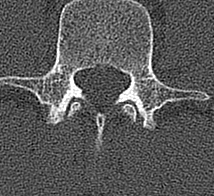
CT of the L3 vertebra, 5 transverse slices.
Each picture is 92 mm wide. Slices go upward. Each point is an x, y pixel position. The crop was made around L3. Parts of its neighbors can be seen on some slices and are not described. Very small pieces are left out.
Image 1, axial, parts of L3: left inferior articular process of L3 at (128, 109).
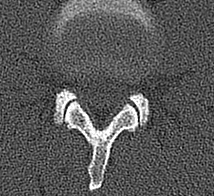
Image 2, axial, parts of L3: right lamina of L3 at (82, 122); left lamina of L3 at (119, 123); right inferior articular process of L3 at (74, 108); left inferior articular process of L3 at (131, 114); spinous process of L3 at (101, 151).
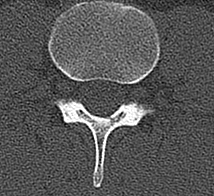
Image 3, axial, parts of L3: vertebral body of L3 at (89, 41); right lamina of L3 at (73, 111); left lamina of L3 at (129, 115); spinous process of L3 at (100, 141).
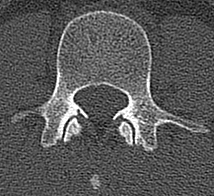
Image 4, axial, parts of L3: vertebral body of L3 at (97, 48); right pedicle of L3 at (59, 93); left pedicle of L3 at (143, 96); right transverse process of L3 at (18, 116); left transverse process of L3 at (166, 117); right superior articular process of L3 at (53, 134); left superior articular process of L3 at (143, 135); right lamina and pars region of L3 at (52, 107); left lamina and pars region of L3 at (151, 112).
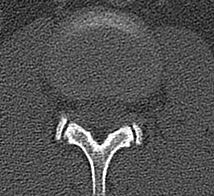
Image 5, axial, parts of L3: vertebral body of L3 at (119, 23); right superior articular process of L3 at (63, 119); left superior articular process of L3 at (136, 125).
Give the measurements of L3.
On image 4 the right pedicle is about 10 mm wide and the left pedicle about 10 mm. The interpedicular distance on image 4 is about 23 mm. The vertebral body measures about 42 mm across at its waist and 32 mm from front to back.